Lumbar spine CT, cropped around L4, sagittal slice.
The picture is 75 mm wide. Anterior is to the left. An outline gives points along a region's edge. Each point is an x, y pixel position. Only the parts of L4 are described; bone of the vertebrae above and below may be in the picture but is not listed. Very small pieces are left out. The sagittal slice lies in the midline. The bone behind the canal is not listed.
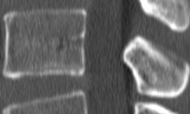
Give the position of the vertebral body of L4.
Outline 32,9 86,10 85,75 24,75 14,81 1,76 5,29 0,17.
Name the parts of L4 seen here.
The vertebral body.
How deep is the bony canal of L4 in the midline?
The bony canal measures about 14 mm from front to back in the midline.